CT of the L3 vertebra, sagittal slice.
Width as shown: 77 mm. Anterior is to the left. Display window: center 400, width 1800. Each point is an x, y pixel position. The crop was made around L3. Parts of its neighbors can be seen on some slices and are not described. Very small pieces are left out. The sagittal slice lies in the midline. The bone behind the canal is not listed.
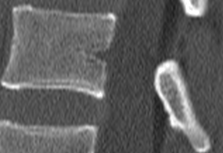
The vertebral body of L3 is at (51, 50).
Findings: Parts of L3 on this slice: the vertebral body. The body is about 31 mm high at the front, 29 mm centrally and 32 mm at the back. Midline anteroposterior diameter of the bony canal: about 17 mm.